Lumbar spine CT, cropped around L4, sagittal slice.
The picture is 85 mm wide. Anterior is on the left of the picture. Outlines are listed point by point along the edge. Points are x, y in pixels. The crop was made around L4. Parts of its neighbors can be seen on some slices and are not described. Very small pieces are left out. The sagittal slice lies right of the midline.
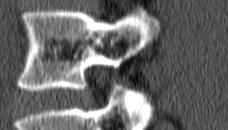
Parts of L4 on this slice: the vertebral body, the right pedicle, the right superior articular process and the right lamina and pars region.
{"vertebral body of L4": "outline (49, 10) (86, 12) (94, 19) (84, 91) (17, 86) (28, 46) (21, 13)", "right pedicle of L4": "outline (94, 20) (115, 23) (115, 67) (91, 64) (89, 46)", "right superior articular process of L4": "outline (142, 7) (149, 15) (158, 19) (161, 31) (157, 40) (140, 51) (123, 33) (117, 21) (128, 12)", "right lamina and pars region of L4": "outline (116, 22) (128, 38) (140, 49) (136, 57) (129, 59) (119, 68) (115, 67)"}